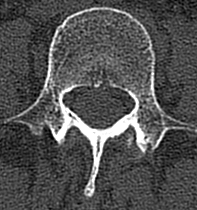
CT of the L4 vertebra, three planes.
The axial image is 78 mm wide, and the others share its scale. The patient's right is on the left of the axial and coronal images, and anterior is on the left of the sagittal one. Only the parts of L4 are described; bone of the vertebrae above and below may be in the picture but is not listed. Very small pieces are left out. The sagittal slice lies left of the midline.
Image 1, axial, parts of L4: the vertebral body, both pedicles, both transverse processes, the left superior articular process, both laminae with the pars regions and the spinous process.
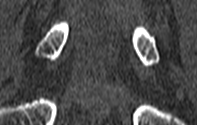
Image 2, coronal, parts of L4: both pedicles.
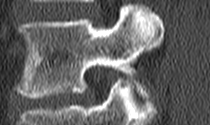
Image 3, sagittal, parts of L4: the vertebral body, the left pedicle, the left superior articular process, the left lamina and pars region and the left inferior articular process.
Widths on image 1: right pedicle about 9 mm, left pedicle about 9 mm. On image 1 the pedicles lie about 27 mm apart. The bony canal measures about 16 mm from front to back in the midline.